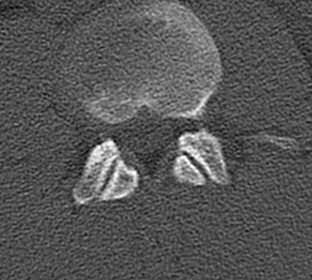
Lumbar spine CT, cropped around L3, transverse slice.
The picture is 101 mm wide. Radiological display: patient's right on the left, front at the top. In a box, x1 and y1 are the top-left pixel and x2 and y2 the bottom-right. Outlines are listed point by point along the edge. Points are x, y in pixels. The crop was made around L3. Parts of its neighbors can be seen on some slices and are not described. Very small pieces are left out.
Position of the vertebral body of L3: box x1=77 y1=0 x2=224 y2=124.
The left pedicle of L3 is at box x1=188 y1=115 x2=206 y2=131.
The left transverse process of L3 is at box x1=250 y1=134 x2=298 y2=148.
Right superior articular process of L3: box x1=70 y1=137 x2=123 y2=206.
Left superior articular process of L3: box x1=178 y1=133 x2=230 y2=185.
Position of the left lamina and pars region of L3: outline 199,131 206,131 220,139 223,145 223,154 225,162 217,153 213,143 209,138 203,138 192,133.
Findings: The slice cuts L3 through the vertebral body, the left pedicle, the left transverse process, both superior articular processes and the left lamina and pars region.